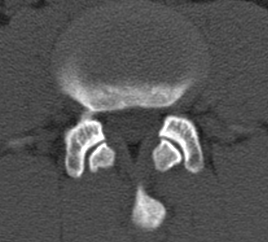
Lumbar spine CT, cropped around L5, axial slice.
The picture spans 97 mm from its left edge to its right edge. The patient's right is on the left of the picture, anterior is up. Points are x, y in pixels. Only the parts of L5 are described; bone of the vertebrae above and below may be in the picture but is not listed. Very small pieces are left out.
Position of the vertebral body of L5: (94, 92).
Right pedicle of L5: (88, 114).
Position of the right transverse process of L5: (22, 140).
The right superior articular process of L5 is at (83, 135).
The left superior articular process of L5 is at (186, 133).
- Parts of L5 on this slice: the vertebral body, the right pedicle, the right transverse process and both superior articular processes.